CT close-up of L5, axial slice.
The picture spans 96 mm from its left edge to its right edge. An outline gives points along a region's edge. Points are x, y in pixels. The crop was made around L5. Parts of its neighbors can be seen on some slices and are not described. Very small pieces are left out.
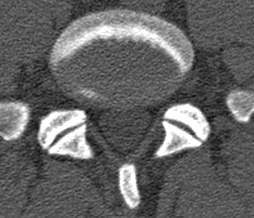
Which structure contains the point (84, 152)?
The right lamina of L5.
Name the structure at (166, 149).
The left lamina of L5.
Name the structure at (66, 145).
The right inferior articular process of L5.
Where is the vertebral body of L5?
Outline 107,8 133,9 176,22 187,32 198,53 194,68 183,75 171,56 153,47 129,40 100,39 49,73 44,56 53,38 78,17.